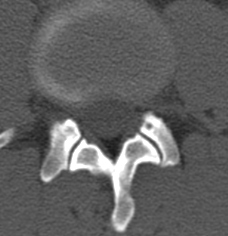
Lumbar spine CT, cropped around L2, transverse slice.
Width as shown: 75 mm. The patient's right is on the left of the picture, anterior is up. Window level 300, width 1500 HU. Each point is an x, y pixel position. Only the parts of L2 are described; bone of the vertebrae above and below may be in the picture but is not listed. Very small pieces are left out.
Findings: The slice cuts L2 through both laminae, both inferior articular processes and the spinous process.
Right lamina of L2: (98, 163).
Left lamina of L2: (126, 164).
The right inferior articular process of L2 is at (79, 157).
Left inferior articular process of L2: (149, 152).
Spinous process of L2: (123, 211).